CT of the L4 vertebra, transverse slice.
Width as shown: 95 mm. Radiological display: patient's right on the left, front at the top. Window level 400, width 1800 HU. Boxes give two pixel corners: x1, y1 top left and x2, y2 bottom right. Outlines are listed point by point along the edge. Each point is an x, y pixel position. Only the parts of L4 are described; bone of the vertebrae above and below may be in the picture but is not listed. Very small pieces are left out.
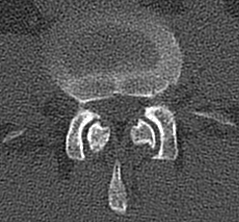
Findings: The slice cuts L4 through the vertebral body, both pedicles, both transverse processes and both superior articular processes.
Vertebral body of L4: box x1=49 y1=13 x2=184 y2=102.
Right pedicle of L4: box x1=78 y1=101 x2=91 y2=112.
Position of the left pedicle of L4: outline 162,94 162,96 161,96 160,98 158,98 156,99 159,101 161,100 164,103 164,104 167,107 167,109 164,108 160,108 159,107 149,107 152,106 157,102 155,100 155,101 152,101 151,100 149,100 147,99 150,96 155,96 156,95 160,95.
The right transverse process of L4 is at box x1=3 y1=129 x2=26 y2=142.
The left transverse process of L4 is at box x1=192 y1=111 x2=235 y2=126.
Position of the right superior articular process of L4: box x1=64 y1=110 x2=101 y2=161.
Left superior articular process of L4: box x1=143 y1=107 x2=180 y2=161.